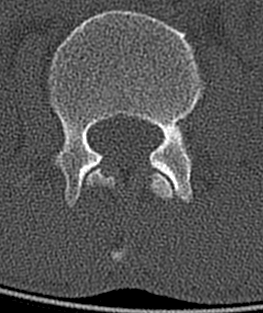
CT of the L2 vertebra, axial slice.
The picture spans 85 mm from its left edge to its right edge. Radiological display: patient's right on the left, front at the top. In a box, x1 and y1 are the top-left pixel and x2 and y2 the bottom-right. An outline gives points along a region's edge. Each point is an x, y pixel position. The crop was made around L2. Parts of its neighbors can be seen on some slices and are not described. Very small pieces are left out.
The slice cuts L2 through the vertebral body, both pedicles, the right transverse process, both superior articular processes and the left lamina and pars region. On this slice the pedicles lie about 23 mm apart.
Vertebral body of L2: box x1=45 y1=9 x2=207 y2=130.
The right pedicle of L2 is at box x1=62 y1=126 x2=89 y2=150.
The left pedicle of L2 is at box x1=157 y1=121 x2=187 y2=150.
Right transverse process of L2: box x1=51 y1=148 x2=69 y2=166.
Right superior articular process of L2: box x1=62 y1=146 x2=103 y2=208.
The left superior articular process of L2 is at box x1=149 y1=145 x2=194 y2=203.
Left lamina and pars region of L2: outline 172,148 186,149 187,152 192,156 193,169 191,176 183,163 176,157 171,149.